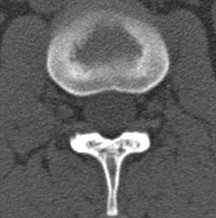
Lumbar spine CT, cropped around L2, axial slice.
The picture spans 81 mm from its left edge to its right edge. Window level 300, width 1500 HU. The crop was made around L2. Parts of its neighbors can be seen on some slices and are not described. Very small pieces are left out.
Parts of L2 on this slice: the vertebral body, both laminae and the spinous process.